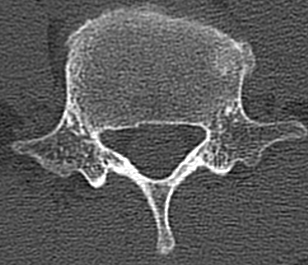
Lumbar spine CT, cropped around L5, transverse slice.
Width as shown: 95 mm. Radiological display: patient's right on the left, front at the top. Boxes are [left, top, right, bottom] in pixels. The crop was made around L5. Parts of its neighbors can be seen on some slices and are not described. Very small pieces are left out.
Of L5, the slice shows the vertebral body, both pedicles, both transverse processes, both laminae with the pars regions and the spinous process.
The vertebral body of L5 is at box [63, 1, 246, 131].
Right pedicle of L5: box [56, 106, 112, 141].
The left pedicle of L5 is at box [198, 104, 248, 135].
The right transverse process of L5 is at box [12, 129, 56, 161].
Left transverse process of L5: box [248, 118, 307, 143].
Position of the right lamina and pars region of L5: box [34, 139, 157, 191].
Position of the left lamina and pars region of L5: box [156, 131, 273, 189].
Position of the spinous process of L5: box [140, 189, 178, 257].